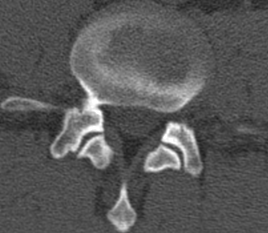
CT of the L4 vertebra, transverse slice.
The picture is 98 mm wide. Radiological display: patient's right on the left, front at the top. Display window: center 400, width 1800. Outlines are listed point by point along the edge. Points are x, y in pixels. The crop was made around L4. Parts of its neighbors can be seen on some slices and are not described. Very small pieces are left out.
Position of the vertebral body of L4: outline 114,12 144,12 179,22 175,31 160,29 155,34 119,27 110,35 110,41 134,55 135,65 141,70 170,82 187,77 187,56 203,60 207,70 204,90 183,111 160,113 99,104 74,81 69,56 76,36 88,23.
Position of the right pedicle of L4: outline 82,91 101,104 102,108 70,109 64,115 64,111 61,109 66,100 74,99.
The right transverse process of L4 is at outline 12,96 34,99 59,107 62,114 39,114 34,111 7,112 1,109 0,102.
Left transverse process of L4: outline 237,127 256,127 257,131 254,134 239,134 235,129.
The right superior articular process of L4 is at outline 89,107 105,112 105,132 91,133 82,141 75,153 70,152 58,160 52,158 49,145 58,133 67,111.
Position of the left superior articular process of L4: outline 185,119 196,131 201,149 203,174 199,179 184,173 178,149 161,142 162,129 167,121.
Findings: Parts of L4 on this slice: the vertebral body, the right pedicle, both transverse processes and both superior articular processes.